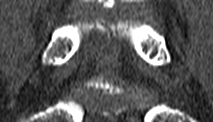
Lumbar spine CT, cropped around L4, coronal slice.
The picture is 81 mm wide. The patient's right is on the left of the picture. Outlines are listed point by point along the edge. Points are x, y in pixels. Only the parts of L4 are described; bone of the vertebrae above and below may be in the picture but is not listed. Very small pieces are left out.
- Of L4, the slice shows the vertebral body and both pedicles.
- Widths on this slice: right pedicle about 11 mm, left pedicle about 12 mm.
- On this slice the pedicles lie about 21 mm apart.
The vertebral body of L4 appears in 2 pieces: outline (96, 21) (103, 21) (106, 25) (108, 25) (109, 22) (119, 21) (136, 22) (138, 25) (146, 24) (137, 28) (131, 38) (121, 37) (120, 34) (111, 34) (110, 32) (107, 34) (105, 31) (101, 33) (94, 29) (86, 29) (88, 23); outline (97, 77) (104, 77) (106, 80) (119, 83) (122, 85) (121, 92) (105, 92) (86, 87) (88, 81).
Right pedicle of L4: outline (62, 24) (82, 24) (81, 47) (64, 66) (43, 66) (41, 52).
Left pedicle of L4: outline (141, 25) (151, 25) (164, 36) (171, 56) (167, 65) (149, 65) (136, 53) (131, 35).